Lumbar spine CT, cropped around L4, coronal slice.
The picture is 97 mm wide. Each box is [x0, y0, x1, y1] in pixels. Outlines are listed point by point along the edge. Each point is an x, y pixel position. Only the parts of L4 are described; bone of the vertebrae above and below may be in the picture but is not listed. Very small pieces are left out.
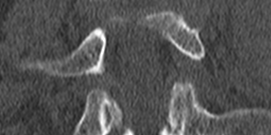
- Of L4, the slice shows the vertebral body, both pedicles and the right transverse process.
- On this slice the right pedicle is about 11 mm wide and the left pedicle about 10 mm.
- On this slice the pedicles lie about 25 mm apart.
Position of the vertebral body of L4: outline 160,11 180,14 192,27 198,30 186,27 167,39 158,31 141,28 135,23 117,24 115,26 109,24 111,17 128,17 134,20 143,14.
Right pedicle of L4: box [71, 28, 107, 75].
Position of the left pedicle of L4: box [168, 27, 205, 61].
The right transverse process of L4 is at box [13, 51, 74, 78].